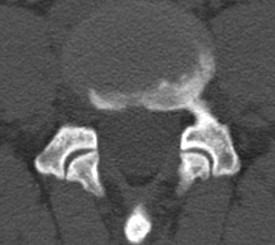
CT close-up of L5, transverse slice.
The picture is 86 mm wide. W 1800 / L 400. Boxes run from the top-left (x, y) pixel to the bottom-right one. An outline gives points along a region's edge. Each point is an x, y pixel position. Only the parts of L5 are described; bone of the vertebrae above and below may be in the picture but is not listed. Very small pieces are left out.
The vertebral body of L5 is at outline 202,46 213,53 213,75 205,94 188,111 157,113 146,108 106,111 81,93 85,88 140,86 174,74 193,63.
Left pedicle of L5: box (188, 98) to (219, 123).
Position of the right superior articular process of L5: box (33, 122) to (98, 181).
Position of the left superior articular process of L5: box (179, 121) to (242, 176).
Findings: Parts of L5 on this slice: the vertebral body, the left pedicle and both superior articular processes.